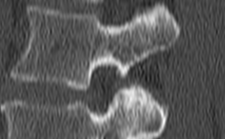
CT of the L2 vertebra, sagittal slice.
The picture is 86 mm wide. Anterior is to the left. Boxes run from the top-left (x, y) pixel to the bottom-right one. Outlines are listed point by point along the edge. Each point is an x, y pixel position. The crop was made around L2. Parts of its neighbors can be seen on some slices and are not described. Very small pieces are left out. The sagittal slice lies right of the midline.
- Parts of L2 on this slice: the vertebral body, the right pedicle, the right superior articular process and the right lamina and pars region.
Vertebral body of L2: box (9, 6) to (103, 90).
Right pedicle of L2: box (96, 26) to (121, 70).
Right superior articular process of L2: box (124, 3) to (181, 54).
Position of the right lamina and pars region of L2: outline 124,25 128,39 150,54 149,58 134,66 124,78 118,72 121,53 121,26.